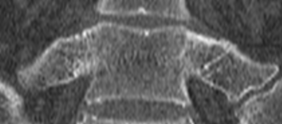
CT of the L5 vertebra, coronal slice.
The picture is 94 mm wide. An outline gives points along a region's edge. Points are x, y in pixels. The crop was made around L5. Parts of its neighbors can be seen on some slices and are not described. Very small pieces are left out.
Of L5, the slice shows the vertebral body, both pedicles and both transverse processes.
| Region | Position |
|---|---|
| vertebral body of L5 | outline (91, 26) (194, 29) (201, 37) (188, 69) (190, 106) (141, 99) (98, 105) (83, 102) (91, 64) (86, 32) |
| right pedicle of L5 | outline (84, 29) (89, 38) (86, 45) (91, 59) (89, 75) (62, 87) (43, 87) (40, 83) (45, 59) (43, 50) (53, 39) (79, 34) |
| left pedicle of L5 | outline (201, 35) (232, 40) (244, 53) (251, 92) (241, 102) (226, 102) (225, 93) (188, 76) (194, 61) (192, 50) |
| right transverse process of L5 | outline (41, 53) (45, 57) (41, 69) (43, 79) (40, 82) (43, 87) (21, 87) (17, 83) (15, 70) (25, 67) |
| left transverse process of L5 | outline (244, 54) (259, 62) (278, 64) (280, 74) (262, 90) (248, 89) (249, 67) |